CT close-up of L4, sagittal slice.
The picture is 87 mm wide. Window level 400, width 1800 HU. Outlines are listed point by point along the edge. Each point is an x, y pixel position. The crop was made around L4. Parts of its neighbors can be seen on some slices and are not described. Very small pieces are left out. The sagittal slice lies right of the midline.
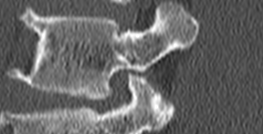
Position of the vertebral body of L4: outline 28,7 38,14 114,17 128,30 115,56 118,72 111,80 111,96 87,99 43,93 7,76 9,69 28,70 34,57 37,36 19,19.
Position of the right pedicle of L4: outline 128,29 141,31 140,69 122,69 118,72 115,55.
Position of the right superior articular process of L4: outline 162,0 182,2 199,19 201,32 191,49 168,52 147,31.
Right lamina and pars region of L4: outline 147,29 158,43 171,52 147,72 141,72 141,31.
Of L4, the slice shows the vertebral body, the right pedicle, the right superior articular process and the right lamina and pars region.